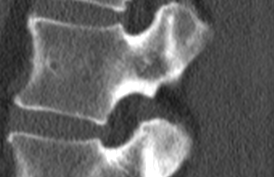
CT close-up of L1, sagittal slice.
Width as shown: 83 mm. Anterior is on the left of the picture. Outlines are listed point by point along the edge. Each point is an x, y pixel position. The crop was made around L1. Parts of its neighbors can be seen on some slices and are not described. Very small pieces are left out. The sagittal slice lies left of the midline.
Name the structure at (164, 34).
The left superior articular process of L1.
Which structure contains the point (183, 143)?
The left inferior articular process of L1.
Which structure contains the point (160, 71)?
The left lamina and pars region of L1.
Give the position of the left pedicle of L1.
Outline 129,33 141,33 144,39 144,90 117,103 113,68.
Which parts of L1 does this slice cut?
The vertebral body, the left pedicle, the left superior articular process, the left lamina and pars region and the left inferior articular process.